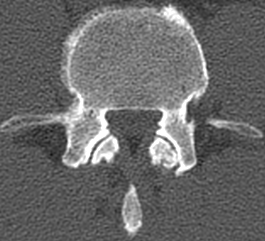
Lumbar spine CT, cropped around L4, transverse slice.
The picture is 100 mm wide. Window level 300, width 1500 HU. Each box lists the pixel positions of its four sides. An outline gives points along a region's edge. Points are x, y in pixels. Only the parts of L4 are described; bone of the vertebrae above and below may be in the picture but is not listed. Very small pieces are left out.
- Of L4, the slice shows the vertebral body, both pedicles, both transverse processes, both superior articular processes and both laminae with the pars regions.
- Widths on this slice: right pedicle about 13 mm, left pedicle about 9 mm.
- The interpedicular distance on this slice is about 22 mm.
Vertebral body of L4: box left=60, top=2, right=210, bottom=110.
Position of the right pedicle of L4: box left=63, top=94, right=111, bottom=122.
Position of the left pedicle of L4: box left=157, top=100, right=193, bottom=122.
Position of the right transverse process of L4: box left=0, top=111, right=70, bottom=133.
The left transverse process of L4 is at box left=191, top=117, right=262, bottom=140.
Right superior articular process of L4: box left=59, top=121, right=110, bottom=168.
Left superior articular process of L4: box left=155, top=118, right=199, bottom=176.
The right lamina and pars region of L4 is at outline (70, 122) (94, 122) (86, 125) (80, 130) (70, 144) (67, 143) (65, 127) (62, 126).
Left lamina and pars region of L4: outline (188, 121) (197, 125) (197, 129) (194, 134) (194, 141) (194, 142) (192, 137) (184, 129) (182, 125) (173, 122) (187, 122).